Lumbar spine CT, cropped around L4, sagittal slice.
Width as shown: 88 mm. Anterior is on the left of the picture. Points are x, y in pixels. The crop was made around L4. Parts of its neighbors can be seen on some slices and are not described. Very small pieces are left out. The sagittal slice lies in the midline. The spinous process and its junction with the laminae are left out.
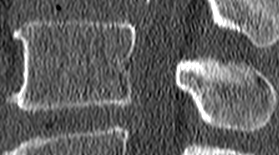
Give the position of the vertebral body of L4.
(64, 64).
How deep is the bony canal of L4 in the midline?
Midline anteroposterior diameter of the bony canal: about 13 mm.